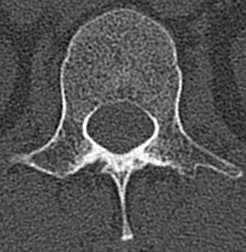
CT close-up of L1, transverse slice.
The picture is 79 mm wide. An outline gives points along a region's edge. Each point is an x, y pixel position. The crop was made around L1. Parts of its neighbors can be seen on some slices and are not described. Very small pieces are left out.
Findings: The slice cuts L1 through the vertebral body, both pedicles, both transverse processes, the right superior articular process, both laminae with the pars regions and the spinous process. Widths on this slice: right pedicle about 9 mm, left pedicle about 9 mm. On this slice the pedicles lie about 21 mm apart.
The vertebral body of L1 is at outline 123,7 155,18 173,35 183,73 180,117 151,121 126,103 107,105 90,118 62,115 59,68 71,35 87,18.
Right pedicle of L1: outline 62,115 71,118 88,117 88,136 55,135.
Left pedicle of L1: outline 173,117 181,118 184,128 193,140 152,134 153,120 166,120.
The right transverse process of L1 is at outline 44,145 47,152 42,172 26,165 8,162 13,155.
Left transverse process of L1: outline 197,144 236,163 244,171 244,176 240,179 231,179 202,167.
Right superior articular process of L1: outline 61,168 70,168 77,171 62,180 55,177 55,173.
Right lamina and pars region of L1: outline 54,134 89,135 113,152 123,154 124,174 102,174 104,164 99,161 78,171 62,168 55,176 44,174 42,166 47,152 45,144.
Left lamina and pars region of L1: outline 152,134 194,140 199,148 202,167 187,177 168,167 152,165 124,174 123,154.
Position of the spinous process of L1: outline 113,174 132,174 127,190 126,212 134,234 133,241 121,241 121,207 115,185 110,176.